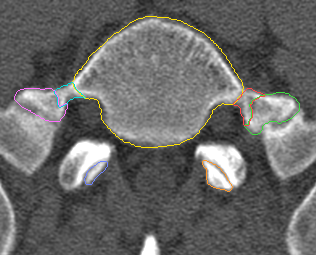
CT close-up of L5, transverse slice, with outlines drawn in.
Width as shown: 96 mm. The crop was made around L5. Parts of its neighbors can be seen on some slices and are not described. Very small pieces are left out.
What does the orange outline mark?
The left inferior articular process of L5.
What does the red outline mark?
The left pedicle of L5.
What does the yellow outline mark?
The vertebral body of L5.
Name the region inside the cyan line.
The right pedicle of L5.
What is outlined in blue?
The right inferior articular process of L5.